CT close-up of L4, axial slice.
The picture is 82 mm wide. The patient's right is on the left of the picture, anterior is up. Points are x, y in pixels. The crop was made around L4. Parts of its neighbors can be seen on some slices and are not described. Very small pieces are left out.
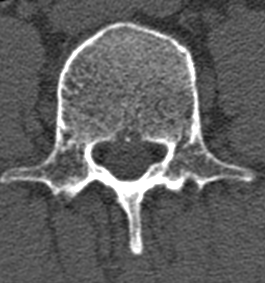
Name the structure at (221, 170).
The left transverse process of L4.
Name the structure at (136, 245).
The spinous process of L4.
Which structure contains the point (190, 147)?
The left pedicle of L4.
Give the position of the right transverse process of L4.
(37, 173).
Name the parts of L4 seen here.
The vertebral body, both pedicles, both transverse processes, both laminae with the pars regions and the spinous process.
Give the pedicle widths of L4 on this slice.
Widths on this slice: right pedicle about 12 mm, left pedicle about 13 mm.